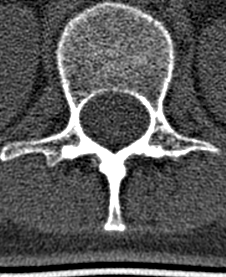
CT close-up of L1, transverse slice.
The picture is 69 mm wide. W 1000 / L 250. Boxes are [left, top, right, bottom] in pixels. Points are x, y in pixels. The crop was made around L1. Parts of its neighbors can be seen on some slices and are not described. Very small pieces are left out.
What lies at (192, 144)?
The left transverse process of L1.
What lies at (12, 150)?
The right transverse process of L1.
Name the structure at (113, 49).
The vertebral body of L1.
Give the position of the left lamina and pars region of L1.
Box [116, 126, 188, 169].